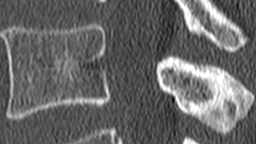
CT close-up of L4, sagittal slice.
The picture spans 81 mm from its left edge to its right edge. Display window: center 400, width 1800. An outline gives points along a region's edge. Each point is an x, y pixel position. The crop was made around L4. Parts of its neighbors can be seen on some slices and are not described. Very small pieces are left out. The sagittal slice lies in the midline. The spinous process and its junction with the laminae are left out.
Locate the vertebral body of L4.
Outline 90,22 102,22 107,28 103,64 111,102 103,108 56,108 24,121 8,121 9,78 1,29 12,24 60,28.
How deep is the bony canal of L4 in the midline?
Midline anteroposterior diameter of the bony canal: about 16 mm.